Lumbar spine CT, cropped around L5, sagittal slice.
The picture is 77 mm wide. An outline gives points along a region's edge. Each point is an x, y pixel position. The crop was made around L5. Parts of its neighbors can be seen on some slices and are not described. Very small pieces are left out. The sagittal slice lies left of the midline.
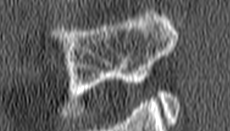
Of L5, the slice shows the vertebral body, the left pedicle, the left superior articular process, the left lamina and pars region and the left inferior articular process.
Vertebral body of L5, in 2 parts: outline 58,27 85,31 90,76 82,84 88,90 80,96 72,96 69,92 69,71 64,48 55,42 54,28; outline 68,104 79,104 83,108 79,115 64,117 61,108.
The left pedicle of L5 is at outline 125,23 124,67 116,69 116,72 122,74 121,80 108,80 94,88 83,88 90,75 84,30.
Position of the left superior articular process of L5: outline 143,8 172,16 179,35 140,35 141,24 135,20.
The left lamina and pars region of L5 appears in 2 pieces: outline 136,19 142,23 142,35 179,34 180,39 169,51 170,55 154,66 152,79 128,83 121,80 122,75 116,73 116,68 124,66 125,22; outline 159,91 170,91 179,100 159,100 157,94.
The left inferior articular process of L5 is at outline 180,99 182,112 175,126 169,127 159,100.